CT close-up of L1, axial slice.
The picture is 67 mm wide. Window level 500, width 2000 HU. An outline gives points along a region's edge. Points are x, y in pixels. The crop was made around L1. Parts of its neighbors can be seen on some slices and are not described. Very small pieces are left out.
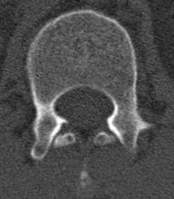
The slice cuts L1 through the vertebral body, both pedicles, both superior articular processes and both laminae with the pars regions. On this slice the right pedicle is about 8 mm wide and the left pedicle about 9 mm. On this slice the pedicles lie about 22 mm apart.
The vertebral body of L1 is at outline 79,9 102,12 129,31 137,53 137,93 107,96 87,87 58,99 31,93 25,70 31,40 50,19.
Position of the right pedicle of L1: outline 32,92 43,98 57,98 55,113 36,113 32,103.
Left pedicle of L1: outline 130,93 137,93 137,110 113,111 113,106 108,96.
Right superior articular process of L1: outline 56,114 65,118 66,123 55,137 44,160 36,161 30,156 35,138 34,132 44,118.
The left superior articular process of L1 is at outline 111,116 121,118 138,137 138,151 136,154 128,153 109,129 106,120.
Right lamina and pars region of L1: outline 36,113 57,113 45,118 40,123 37,130 33,132 32,124 36,116.
Position of the left lamina and pars region of L1: outline 133,110 138,110 147,122 147,129 138,137 117,116 112,116 106,120 113,111.